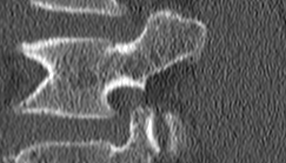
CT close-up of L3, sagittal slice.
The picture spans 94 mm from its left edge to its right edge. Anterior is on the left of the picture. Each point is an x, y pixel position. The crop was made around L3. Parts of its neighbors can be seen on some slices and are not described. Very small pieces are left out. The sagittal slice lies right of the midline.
The vertebral body of L3 is at (76, 85).
Right pedicle of L3: (123, 68).
The right superior articular process of L3 is at (168, 34).
Right lamina and pars region of L3: (150, 66).
The right inferior articular process of L3 is at (176, 131).
Findings: Parts of L3 on this slice: the vertebral body, the right pedicle, the right superior articular process, the right lamina and pars region and the right inferior articular process.